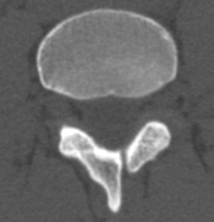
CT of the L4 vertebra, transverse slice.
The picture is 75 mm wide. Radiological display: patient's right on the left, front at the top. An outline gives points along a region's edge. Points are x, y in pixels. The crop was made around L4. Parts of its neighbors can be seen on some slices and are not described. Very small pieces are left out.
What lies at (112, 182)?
The spinous process of L4.
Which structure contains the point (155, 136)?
The left lamina of L4.
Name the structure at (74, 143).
The right lamina of L4.
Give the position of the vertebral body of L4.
Outline (89, 8) (134, 10) (169, 28) (181, 61) (173, 84) (135, 101) (65, 100) (43, 88) (34, 61) (40, 39) (63, 17).
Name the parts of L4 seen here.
The vertebral body, both laminae and the spinous process.